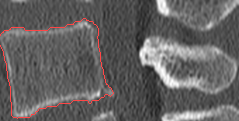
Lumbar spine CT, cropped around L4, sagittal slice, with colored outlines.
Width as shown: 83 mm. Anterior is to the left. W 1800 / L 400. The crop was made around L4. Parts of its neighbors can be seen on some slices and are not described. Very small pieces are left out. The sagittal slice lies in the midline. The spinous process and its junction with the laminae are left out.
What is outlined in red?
The vertebral body of L4.